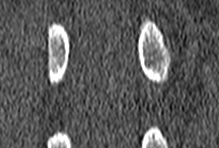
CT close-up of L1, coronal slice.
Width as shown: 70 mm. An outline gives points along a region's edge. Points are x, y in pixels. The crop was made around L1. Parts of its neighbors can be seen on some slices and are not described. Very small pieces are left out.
Of L1, the slice shows both pedicles. On this slice the right pedicle is about 7 mm wide and the left pedicle about 11 mm. On this slice the pedicles lie about 23 mm apart.
Right pedicle of L1: outline 53,23 64,27 71,39 67,72 57,84 48,77 48,30.
Position of the left pedicle of L1: outline 147,20 161,30 173,57 164,83 147,81 139,67 138,36.